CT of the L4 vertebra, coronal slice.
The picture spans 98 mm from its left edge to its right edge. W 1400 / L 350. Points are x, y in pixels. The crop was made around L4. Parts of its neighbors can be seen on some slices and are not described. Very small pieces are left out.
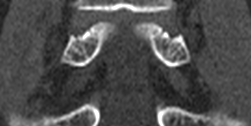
Position of the vertebral body of L4: (142, 30).
Right pedicle of L4: (81, 50).
Left pedicle of L4: (172, 50).
Parts of L4 on this slice: the vertebral body and both pedicles. Widths on this slice: right pedicle about 14 mm, left pedicle about 13 mm. On this slice the pedicles lie about 21 mm apart.